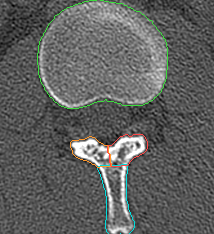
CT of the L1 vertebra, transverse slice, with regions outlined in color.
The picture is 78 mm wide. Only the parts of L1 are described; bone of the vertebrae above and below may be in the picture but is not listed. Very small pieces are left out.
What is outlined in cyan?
The spinous process of L1.
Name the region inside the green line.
The vertebral body of L1.
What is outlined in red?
The left lamina of L1.
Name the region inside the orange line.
The right lamina of L1.